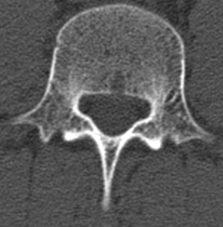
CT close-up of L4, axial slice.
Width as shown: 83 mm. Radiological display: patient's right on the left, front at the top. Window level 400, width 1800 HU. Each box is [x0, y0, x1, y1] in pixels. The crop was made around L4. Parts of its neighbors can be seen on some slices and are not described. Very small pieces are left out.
The slice cuts L4 through the vertebral body, both pedicles, both transverse processes, both laminae with the pars regions and the spinous process.
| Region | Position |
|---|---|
| vertebral body of L4 | box [47, 3, 187, 102] |
| right pedicle of L4 | box [38, 84, 86, 115] |
| left pedicle of L4 | box [140, 91, 194, 123] |
| right transverse process of L4 | box [7, 103, 41, 127] |
| left transverse process of L4 | box [190, 120, 216, 143] |
| right lamina and pars region of L4 | box [36, 112, 112, 158] |
| left lamina and pars region of L4 | box [110, 120, 193, 159] |
| spinous process of L4 | box [100, 158, 119, 211] |